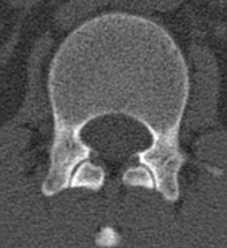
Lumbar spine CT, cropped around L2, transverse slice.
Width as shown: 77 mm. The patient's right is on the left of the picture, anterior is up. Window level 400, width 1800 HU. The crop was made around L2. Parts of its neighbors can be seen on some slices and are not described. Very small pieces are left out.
Of L2, the slice shows the vertebral body, both pedicles, the left transverse process, both superior articular processes and both laminae with the pars regions. On this slice the right pedicle is about 9 mm wide and the left pedicle about 9 mm.